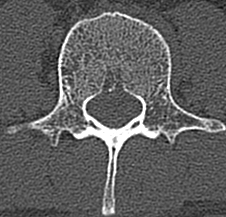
CT of the L3 vertebra, transverse slice.
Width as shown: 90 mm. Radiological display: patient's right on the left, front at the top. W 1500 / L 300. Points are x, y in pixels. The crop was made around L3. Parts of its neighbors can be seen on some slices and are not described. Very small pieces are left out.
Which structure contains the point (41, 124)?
The right transverse process of L3.
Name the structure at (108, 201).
The spinous process of L3.
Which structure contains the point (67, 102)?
The right pedicle of L3.
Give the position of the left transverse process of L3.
(187, 120).
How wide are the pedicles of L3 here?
On this slice the right pedicle is about 12 mm wide and the left pedicle about 13 mm.